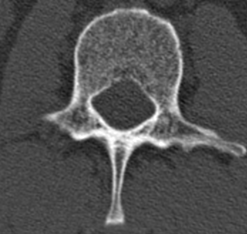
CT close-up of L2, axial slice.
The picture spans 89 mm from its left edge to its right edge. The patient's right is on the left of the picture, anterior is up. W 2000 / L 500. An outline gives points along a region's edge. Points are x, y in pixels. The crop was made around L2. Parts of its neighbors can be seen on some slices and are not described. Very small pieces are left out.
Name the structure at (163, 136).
The left lamina and pars region of L2.
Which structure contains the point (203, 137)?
The left transverse process of L2.
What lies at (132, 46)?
The vertebral body of L2.
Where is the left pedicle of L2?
Outline 174,95 178,95 182,114 190,122 189,125 145,121 154,111 151,98 166,98.
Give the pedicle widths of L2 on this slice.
On this slice the right pedicle is about 8 mm wide and the left pedicle about 10 mm.